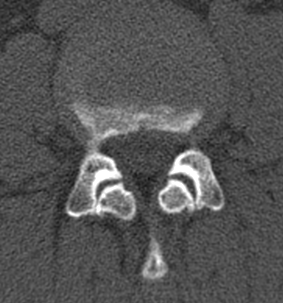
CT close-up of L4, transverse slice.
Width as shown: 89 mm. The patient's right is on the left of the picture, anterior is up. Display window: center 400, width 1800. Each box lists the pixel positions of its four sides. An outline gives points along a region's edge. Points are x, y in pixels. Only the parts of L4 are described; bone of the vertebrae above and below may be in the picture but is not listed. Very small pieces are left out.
- Parts of L4 on this slice: the vertebral body, the right pedicle and both superior articular processes.
Position of the vertebral body of L4: outline (82, 55) (90, 58) (88, 65) (91, 66) (85, 75) (85, 88) (90, 96) (101, 100) (114, 99) (116, 96) (126, 100) (136, 97) (145, 102) (158, 103) (162, 100) (177, 105) (199, 103) (206, 106) (203, 121) (188, 133) (154, 132) (143, 128) (139, 132) (110, 138) (92, 136) (69, 108) (72, 74) (76, 69) (86, 66) (79, 63).
Position of the right pedicle of L4: box left=85, top=135, right=107, bottom=157.
The right superior articular process of L4 is at box left=64, top=155, right=123, bottom=218.
Left superior articular process of L4: box left=168, top=149, right=226, bottom=212.